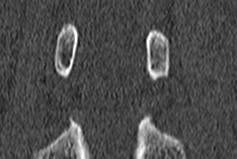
CT of the L2 vertebra, coronal slice.
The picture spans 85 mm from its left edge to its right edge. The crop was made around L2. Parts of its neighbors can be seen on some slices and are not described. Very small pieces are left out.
Parts of L2 on this slice: both pedicles. On this slice the right pedicle is about 8 mm wide and the left pedicle about 9 mm.